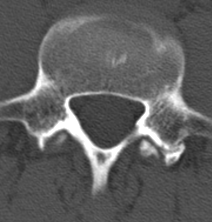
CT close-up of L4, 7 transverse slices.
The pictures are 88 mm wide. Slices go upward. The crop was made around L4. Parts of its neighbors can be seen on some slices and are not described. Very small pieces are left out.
Image 1, axial, parts of L4: the left inferior articular process.
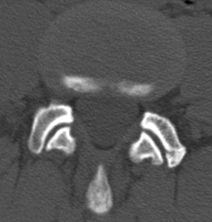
Image 2, axial, parts of L4: both laminae, both inferior articular processes and the spinous process.
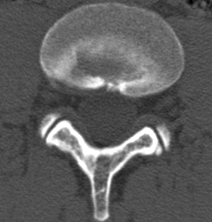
Image 3, axial, parts of L4: the vertebral body, both laminae, both inferior articular processes and the spinous process.
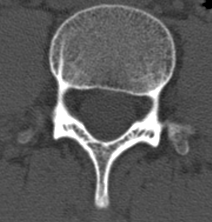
Image 4, axial, parts of L4: the vertebral body, both pedicles, the left transverse process, both laminae with the pars regions and the spinous process.
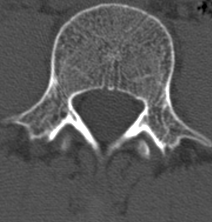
Image 5, axial, parts of L4: the vertebral body, both pedicles, both transverse processes, the left superior articular process and both laminae with the pars regions.
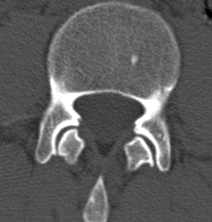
Image 6, axial, parts of L4: the vertebral body, both pedicles, both superior articular processes and both laminae with the pars regions.
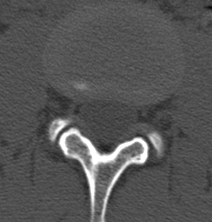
Image 7, axial, parts of L4: the vertebral body and both superior articular processes.
- On image 5 the right pedicle is about 12 mm wide and the left pedicle about 12 mm.
- On image 5 the pedicles lie about 28 mm apart.
- Midline anteroposterior diameter of the bony canal: about 20 mm.
- The body is about 52 mm wide and 37 mm deep at mid-height.